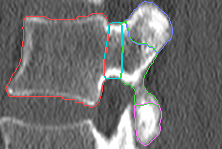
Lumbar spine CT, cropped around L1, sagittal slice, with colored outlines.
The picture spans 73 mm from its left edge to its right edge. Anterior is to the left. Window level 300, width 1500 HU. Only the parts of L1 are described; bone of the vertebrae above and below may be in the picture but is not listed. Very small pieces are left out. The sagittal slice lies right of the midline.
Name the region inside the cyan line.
The right pedicle of L1.
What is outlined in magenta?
The right inferior articular process of L1.
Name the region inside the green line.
The right lamina and pars region of L1.
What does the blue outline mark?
The right superior articular process of L1.
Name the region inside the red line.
The vertebral body of L1.